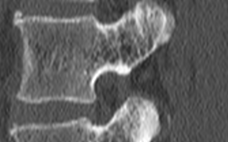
Lumbar spine CT, cropped around L2, sagittal slice.
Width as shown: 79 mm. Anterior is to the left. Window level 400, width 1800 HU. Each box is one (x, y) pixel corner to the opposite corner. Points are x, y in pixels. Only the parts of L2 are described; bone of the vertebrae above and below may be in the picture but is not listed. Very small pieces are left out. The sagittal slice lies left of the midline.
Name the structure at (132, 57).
The left lamina and pars region of L2.
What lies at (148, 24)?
The left superior articular process of L2.
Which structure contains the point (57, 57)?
The vertebral body of L2.
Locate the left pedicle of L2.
Box (94, 22) to (123, 76).
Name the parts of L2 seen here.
The vertebral body, the left pedicle, the left superior articular process and the left lamina and pars region.